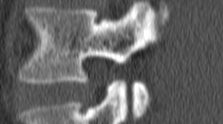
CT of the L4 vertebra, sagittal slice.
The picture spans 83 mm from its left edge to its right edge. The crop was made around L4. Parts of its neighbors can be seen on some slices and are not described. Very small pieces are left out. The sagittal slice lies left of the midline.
Parts of L4 on this slice: the vertebral body, the left pedicle, the left superior articular process, the left lamina and pars region and the left inferior articular process.